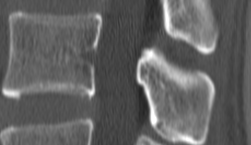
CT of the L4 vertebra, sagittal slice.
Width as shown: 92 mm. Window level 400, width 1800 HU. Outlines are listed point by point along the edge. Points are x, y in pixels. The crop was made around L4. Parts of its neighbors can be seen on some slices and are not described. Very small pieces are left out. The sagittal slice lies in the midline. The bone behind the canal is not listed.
Parts of L4 on this slice: the vertebral body. Body height: about 32 mm anterior, 28 mm central, 32 mm posterior. The bony canal measures about 15 mm from front to back in the midline.
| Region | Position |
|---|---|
| vertebral body of L4 | outline 13,10 44,15 88,10 102,13 105,27 94,56 95,98 71,92 32,92 20,100 1,95 8,57 7,17 |